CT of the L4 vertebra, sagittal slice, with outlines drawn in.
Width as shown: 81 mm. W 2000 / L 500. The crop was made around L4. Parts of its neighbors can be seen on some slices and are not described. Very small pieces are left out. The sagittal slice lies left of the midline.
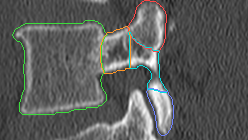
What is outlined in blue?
The left inferior articular process of L4.
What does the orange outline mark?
The left pedicle of L4.
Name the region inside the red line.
The left superior articular process of L4.
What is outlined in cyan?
The left lamina and pars region of L4.
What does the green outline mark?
The vertebral body of L4.